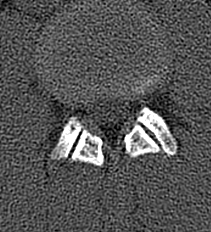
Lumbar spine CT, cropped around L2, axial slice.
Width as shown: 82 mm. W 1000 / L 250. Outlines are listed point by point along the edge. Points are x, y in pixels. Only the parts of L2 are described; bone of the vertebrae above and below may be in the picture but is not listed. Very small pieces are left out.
Parts of L2 on this slice: both laminae and both inferior articular processes.
The right lamina of L2 is at outline 92,134 101,136 104,141 105,157 103,166 94,166 78,161 91,142.
Position of the left lamina of L2: outline 129,131 134,133 145,153 136,158 130,158 125,153 123,138.
Position of the right inferior articular process of L2: outline 84,131 92,134 91,143 78,161 71,161 77,140.
Left inferior articular process of L2: outline 135,124 141,125 157,142 160,152 145,153 143,151 131,130.